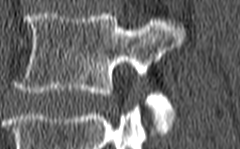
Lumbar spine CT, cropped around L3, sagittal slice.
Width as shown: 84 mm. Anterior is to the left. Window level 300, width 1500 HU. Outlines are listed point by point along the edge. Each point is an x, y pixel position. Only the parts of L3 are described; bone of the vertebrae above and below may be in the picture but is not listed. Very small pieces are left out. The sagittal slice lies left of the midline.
- Parts of L3 on this slice: the vertebral body, the left pedicle, the left superior articular process, the left lamina and pars region and the left inferior articular process.
Position of the vertebral body of L3: outline 35,13 73,18 98,13 116,16 120,27 111,96 15,91 13,79 20,77 31,48 24,16.
Left pedicle of L3: outline 120,27 135,29 132,65 117,65 116,42.
Position of the left superior articular process of L3: outline 153,16 169,16 182,22 186,29 184,44 167,54 148,45 142,26.
The left lamina and pars region of L3 appears in 2 pieces: outline 141,27 147,43 165,53 146,76 140,76 132,68 135,29; outline 152,90 161,90 173,107 163,99 149,99 146,102 146,94.
The left inferior articular process of L3 is at outline 148,99 164,99 174,109 174,123 166,136 153,137 150,133 151,120 145,104.